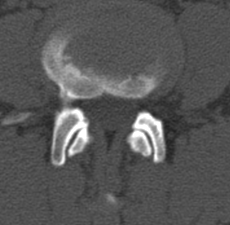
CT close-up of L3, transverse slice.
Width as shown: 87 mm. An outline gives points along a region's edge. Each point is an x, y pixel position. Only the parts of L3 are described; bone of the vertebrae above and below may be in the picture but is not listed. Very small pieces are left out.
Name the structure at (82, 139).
The right inferior articular process of L3.
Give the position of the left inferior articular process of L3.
Outline 134,129 143,131 148,136 153,151 150,157 144,158 134,150 130,134.
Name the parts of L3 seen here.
Both inferior articular processes.